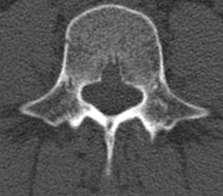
Lumbar spine CT, cropped around L4, transverse slice.
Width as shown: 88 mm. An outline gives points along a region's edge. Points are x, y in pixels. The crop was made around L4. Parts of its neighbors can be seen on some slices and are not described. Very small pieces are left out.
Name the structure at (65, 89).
The right pedicle of L4.
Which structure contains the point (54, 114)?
The right lamina and pars region of L4.
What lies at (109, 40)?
The vertebral body of L4.
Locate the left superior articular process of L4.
Outline 156,127 163,129 157,135 155,141 151,142 149,135 146,131.
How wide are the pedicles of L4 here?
On this slice the right pedicle is about 11 mm wide and the left pedicle about 11 mm.